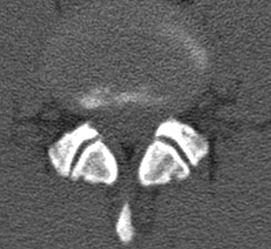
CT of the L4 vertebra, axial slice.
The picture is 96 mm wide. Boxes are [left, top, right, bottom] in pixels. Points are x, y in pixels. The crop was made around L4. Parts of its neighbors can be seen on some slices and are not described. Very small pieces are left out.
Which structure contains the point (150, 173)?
The left lamina of L4.
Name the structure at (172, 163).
The left inferior articular process of L4.
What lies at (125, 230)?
The spinous process of L4.
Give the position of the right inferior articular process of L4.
Box [70, 139, 105, 181].
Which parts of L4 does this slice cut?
Both laminae, both inferior articular processes and the spinous process.